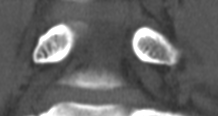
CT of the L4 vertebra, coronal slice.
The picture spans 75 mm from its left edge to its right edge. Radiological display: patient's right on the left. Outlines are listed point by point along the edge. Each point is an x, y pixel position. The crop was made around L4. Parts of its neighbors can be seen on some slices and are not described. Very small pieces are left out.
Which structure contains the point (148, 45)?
The left pedicle of L4.
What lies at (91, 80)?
The vertebral body of L4.
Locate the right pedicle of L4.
Outline (59, 22) (76, 29) (74, 50) (61, 64) (33, 64) (38, 36).
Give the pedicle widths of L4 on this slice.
Widths on this slice: right pedicle about 12 mm, left pedicle about 12 mm.